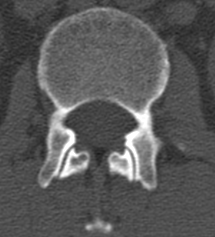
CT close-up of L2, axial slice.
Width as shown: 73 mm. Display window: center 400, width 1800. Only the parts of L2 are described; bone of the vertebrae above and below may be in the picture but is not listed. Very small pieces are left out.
- The slice cuts L2 through the vertebral body, both pedicles, both superior articular processes and the left lamina and pars region.
- On this slice the left pedicle is about 6 mm wide.